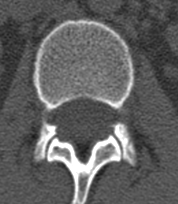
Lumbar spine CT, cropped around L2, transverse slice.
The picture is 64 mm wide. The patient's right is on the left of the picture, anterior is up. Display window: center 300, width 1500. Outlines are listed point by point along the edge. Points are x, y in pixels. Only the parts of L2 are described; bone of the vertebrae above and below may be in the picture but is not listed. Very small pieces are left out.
Position of the vertebral body of L2: outline 80,18 102,21 128,42 136,85 126,102 111,108 81,99 52,110 33,87 35,51 59,22.
The right superior articular process of L2 is at outline 43,122 56,125 57,133 49,142 43,161 37,163 33,162 33,149.
The left superior articular process of L2 is at outline 117,122 122,122 128,128 139,158 137,166 130,166 123,159 121,145 112,126.
Findings: Parts of L2 on this slice: the vertebral body and both superior articular processes.